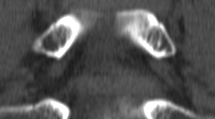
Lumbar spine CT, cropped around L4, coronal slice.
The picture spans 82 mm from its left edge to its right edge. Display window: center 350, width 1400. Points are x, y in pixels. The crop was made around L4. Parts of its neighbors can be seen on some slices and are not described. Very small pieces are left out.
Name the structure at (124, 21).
The vertebral body of L4.
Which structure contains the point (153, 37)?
The left pedicle of L4.
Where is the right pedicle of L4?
(57, 39).
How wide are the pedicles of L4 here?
On this slice the right pedicle is about 13 mm wide and the left pedicle about 14 mm.